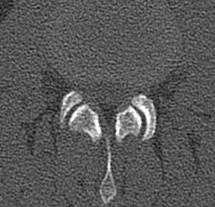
CT of the L2 vertebra, axial slice.
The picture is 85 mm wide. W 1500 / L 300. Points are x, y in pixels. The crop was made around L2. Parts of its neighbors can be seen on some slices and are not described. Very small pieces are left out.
Parts of L2 on this slice: both laminae, both inferior articular processes and the spinous process.
{"right lamina of L2": "(90, 123)", "left lamina of L2": "(123, 127)", "right inferior articular process of L2": "(75, 118)", "left inferior articular process of L2": "(135, 117)", "spinous process of L2": "(108, 189)"}